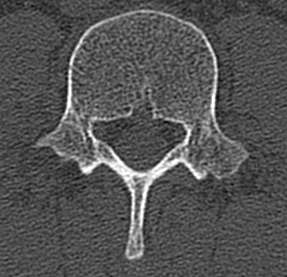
Lumbar spine CT, cropped around L4, axial slice.
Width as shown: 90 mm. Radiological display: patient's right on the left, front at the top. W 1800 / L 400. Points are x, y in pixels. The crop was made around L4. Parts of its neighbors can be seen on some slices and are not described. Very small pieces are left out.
Findings: The slice cuts L4 through the vertebral body, both pedicles, both transverse processes, both laminae with the pars regions and the spinous process. Widths on this slice: right pedicle about 10 mm, left pedicle about 11 mm.
Position of the vertebral body of L4: (152, 65).
Position of the right pedicle of L4: (71, 127).
Left pedicle of L4: (207, 132).
The right transverse process of L4 is at (49, 141).
Position of the left transverse process of L4: (237, 152).
Position of the right lamina and pars region of L4: (87, 156).
Left lamina and pars region of L4: (200, 161).
The spinous process of L4 is at (135, 246).